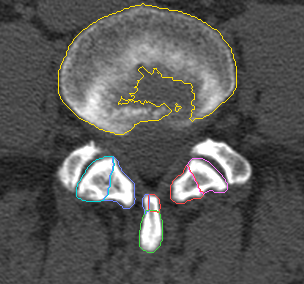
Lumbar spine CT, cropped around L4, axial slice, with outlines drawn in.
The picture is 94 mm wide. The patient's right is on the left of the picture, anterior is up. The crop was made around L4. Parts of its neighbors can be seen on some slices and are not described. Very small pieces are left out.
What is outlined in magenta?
The left inferior articular process of L4.
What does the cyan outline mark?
The right inferior articular process of L4.
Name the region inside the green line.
The spinous process of L4.
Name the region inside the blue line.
The right lamina of L4.
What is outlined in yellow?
The vertebral body of L4.
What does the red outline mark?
The left lamina of L4.